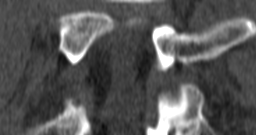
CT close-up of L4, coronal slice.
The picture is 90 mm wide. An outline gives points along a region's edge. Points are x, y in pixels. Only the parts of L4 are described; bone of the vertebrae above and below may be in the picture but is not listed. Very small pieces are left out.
- Of L4, the slice shows the vertebral body, both pedicles, the left transverse process and the left lamina and pars region.
- On this slice the right pedicle is about 11 mm wide and the left pedicle about 10 mm.
- The interpedicular distance on this slice is about 23 mm.
The vertebral body of L4 appears in 2 pieces: outline (88, 12) (108, 13) (120, 22) (120, 27) (111, 34) (100, 37) (91, 46) (89, 42) (77, 37) (66, 37) (63, 34) (59, 36) (60, 17); outline (127, 19) (142, 19) (142, 22) (133, 28) (127, 28) (124, 25).
Right pedicle of L4: outline (62, 34) (67, 37) (78, 37) (90, 42) (91, 47) (87, 55) (77, 65) (70, 65) (58, 50).
Left pedicle of L4: outline (155, 25) (171, 25) (180, 33) (178, 56) (172, 62) (160, 62) (155, 55) (151, 37).
The left transverse process of L4 is at outline (243, 17) (255, 23) (255, 36) (214, 59) (203, 60) (191, 35) (219, 22).
Left lamina and pars region of L4: outline (180, 33) (191, 34) (193, 43) (203, 60) (191, 64) (177, 60) (168, 70) (158, 71) (157, 58) (161, 62) (171, 62) (178, 55) (178, 46) (181, 41).